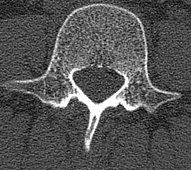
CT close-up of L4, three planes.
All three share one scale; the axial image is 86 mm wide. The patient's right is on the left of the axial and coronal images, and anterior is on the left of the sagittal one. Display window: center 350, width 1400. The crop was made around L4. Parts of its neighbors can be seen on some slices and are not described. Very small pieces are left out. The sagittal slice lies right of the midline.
Image 1, axial, parts of L4: the vertebral body, both pedicles, both transverse processes, both laminae with the pars regions and the spinous process.
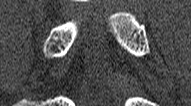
Image 2, coronal, parts of L4: the vertebral body and both pedicles.
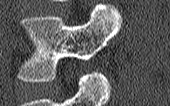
Image 3, sagittal, parts of L4: the vertebral body, the right pedicle, the right superior articular process and the right lamina and pars region.
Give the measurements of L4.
Summary: On image 1 the right pedicle is about 12 mm wide and the left pedicle about 11 mm. The interpedicular distance on image 1 is about 23 mm. The bony canal measures about 16 mm from front to back in the midline.